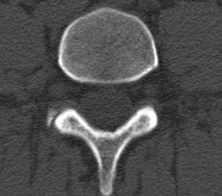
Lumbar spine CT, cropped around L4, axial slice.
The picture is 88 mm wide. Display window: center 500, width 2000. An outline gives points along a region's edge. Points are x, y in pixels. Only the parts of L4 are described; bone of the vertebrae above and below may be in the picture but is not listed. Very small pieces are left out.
The slice cuts L4 through the vertebral body, both laminae and the spinous process.
{"vertebral body of L4": "outline 104,5 137,14 155,36 160,66 136,83 79,84 56,64 63,28", "right lamina of L4": "outline 67,106 74,108 94,127 108,130 107,150 92,152 82,139 63,135 57,130 60,121 58,115 62,108", "left lamina of L4": "outline 149,104 157,112 159,119 157,128 132,140 123,151 108,149 108,130 112,132 137,109", "spinous process of L4": "outline 107,149 120,149 122,153 117,166 113,193 111,195 101,195 98,165 93,151"}